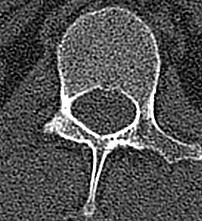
CT close-up of L1, axial slice.
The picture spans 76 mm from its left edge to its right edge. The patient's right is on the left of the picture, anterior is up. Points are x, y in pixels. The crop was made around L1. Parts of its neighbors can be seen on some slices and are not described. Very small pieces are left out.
Of L1, the slice shows the vertebral body, both pedicles, the left transverse process, both laminae with the pars regions and the spinous process. On this slice the right pedicle is about 5 mm wide.
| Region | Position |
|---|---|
| vertebral body of L1 | (112, 49) |
| right pedicle of L1 | (65, 109) |
| left pedicle of L1 | (145, 115) |
| left transverse process of L1 | (184, 151) |
| right lamina and pars region of L1 | (72, 129) |
| left lamina and pars region of L1 | (154, 138) |
| spinous process of L1 | (98, 159) |